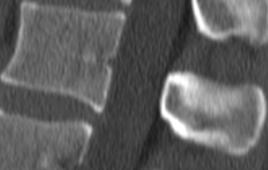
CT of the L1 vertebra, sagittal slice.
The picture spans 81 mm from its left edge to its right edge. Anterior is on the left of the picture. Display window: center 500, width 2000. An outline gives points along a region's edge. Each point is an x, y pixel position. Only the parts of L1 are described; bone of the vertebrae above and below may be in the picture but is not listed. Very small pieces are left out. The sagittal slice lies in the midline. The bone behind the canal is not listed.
The slice cuts L1 through the vertebral body. Midline anteroposterior diameter of the bony canal: about 16 mm.
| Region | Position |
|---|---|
| vertebral body of L1 | outline (21, 0) (129, 13) (105, 113) (69, 95) (0, 82) (16, 47) |